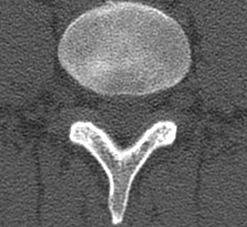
CT of the L4 vertebra, axial slice.
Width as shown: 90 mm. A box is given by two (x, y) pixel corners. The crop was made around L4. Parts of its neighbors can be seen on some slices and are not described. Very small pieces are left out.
The slice cuts L4 through the vertebral body, both laminae and the spinous process.
{"vertebral body of L4": "box (57, 0)-(191, 96)", "right lamina of L4": "box (68, 120)-(123, 170)", "left lamina of L4": "box (121, 121)-(177, 170)", "spinous process of L4": "box (102, 168)-(140, 226)"}